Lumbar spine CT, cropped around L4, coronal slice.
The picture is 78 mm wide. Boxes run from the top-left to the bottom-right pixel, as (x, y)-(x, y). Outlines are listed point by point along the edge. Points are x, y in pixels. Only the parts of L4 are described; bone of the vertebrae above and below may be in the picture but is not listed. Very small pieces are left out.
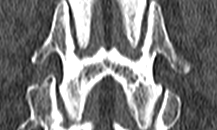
Right superior articular process of L4: box (48, 0)-(75, 51).
Position of the left superior articular process of L4: box (142, 0)-(168, 51).
The right lamina and pars region of L4 is at outline (49, 36) (51, 43) (58, 50) (75, 49) (80, 57) (94, 53) (100, 46) (108, 49) (108, 77) (92, 90) (85, 107) (79, 95) (62, 79) (62, 64) (56, 53) (53, 53) (45, 64) (31, 62) (34, 52).
Left lamina and pars region of L4: outline (168, 35) (176, 53) (190, 65) (190, 71) (187, 73) (174, 70) (161, 54) (158, 55) (154, 63) (153, 72) (155, 80) (162, 85) (162, 89) (147, 91) (142, 95) (135, 105) (133, 115) (122, 88) (111, 77) (108, 77) (108, 49) (116, 46) (122, 54) (136, 60) (142, 48) (159, 51) (166, 43).
Position of the right inferior articular process of L4: box (59, 79)-(85, 125).
Position of the left inferior articular process of L4: box (133, 89)-(162, 129).
The slice cuts L4 through both superior articular processes, both laminae with the pars regions and both inferior articular processes.